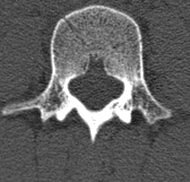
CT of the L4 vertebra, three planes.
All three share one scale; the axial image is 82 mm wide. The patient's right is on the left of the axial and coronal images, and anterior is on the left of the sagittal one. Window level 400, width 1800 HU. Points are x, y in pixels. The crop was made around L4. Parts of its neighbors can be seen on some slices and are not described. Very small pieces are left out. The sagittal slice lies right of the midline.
Image 1, axial, parts of L4: vertebral body of L4 at (96, 35); right pedicle of L4 at (58, 86); left pedicle of L4 at (133, 87); right transverse process of L4 at (35, 103); left transverse process of L4 at (160, 112); right lamina and pars region of L4 at (59, 108); left lamina and pars region of L4 at (122, 108); spinous process of L4 at (93, 134).
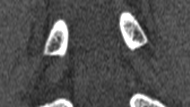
Image 2, coronal, parts of L4: right pedicle of L4 at (57, 42); left pedicle of L4 at (133, 35).
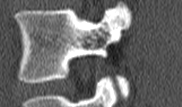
Image 3, sagittal, parts of L4: vertebral body of L4 at (47, 37); right pedicle of L4 at (85, 43); right superior articular process of L4 at (118, 18); right lamina and pars region of L4 at (106, 38); right inferior articular process of L4 at (122, 83).
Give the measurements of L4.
Summary: Widths on image 1: right pedicle about 9 mm, left pedicle about 10 mm. On image 1 the pedicles lie about 22 mm apart.